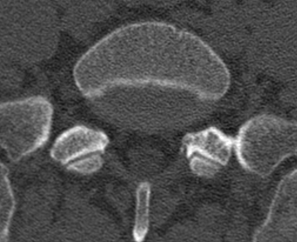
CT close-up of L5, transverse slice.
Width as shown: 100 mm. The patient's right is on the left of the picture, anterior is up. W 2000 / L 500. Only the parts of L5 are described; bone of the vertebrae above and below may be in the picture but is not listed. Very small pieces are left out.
The slice cuts L5 through the vertebral body, both inferior articular processes and the spinous process.